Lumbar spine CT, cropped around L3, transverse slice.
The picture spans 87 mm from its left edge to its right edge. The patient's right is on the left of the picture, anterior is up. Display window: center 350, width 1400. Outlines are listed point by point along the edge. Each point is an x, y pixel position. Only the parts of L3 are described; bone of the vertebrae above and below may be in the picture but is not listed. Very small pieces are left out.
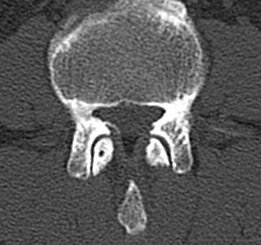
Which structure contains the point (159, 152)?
The left inferior articular process of L3.
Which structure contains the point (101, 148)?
The right inferior articular process of L3.
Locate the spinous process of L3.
Outline (132, 179) (141, 191) (147, 214) (145, 229) (137, 235) (129, 235) (116, 218).
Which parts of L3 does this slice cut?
Both laminae, both inferior articular processes and the spinous process.